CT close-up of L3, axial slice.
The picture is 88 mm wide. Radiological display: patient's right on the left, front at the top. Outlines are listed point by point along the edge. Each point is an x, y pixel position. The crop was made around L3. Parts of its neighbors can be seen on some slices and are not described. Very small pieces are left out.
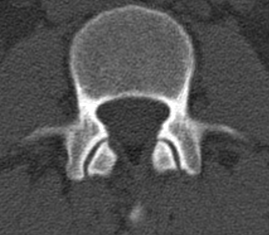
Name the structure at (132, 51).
The vertebral body of L3.
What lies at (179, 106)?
The left pedicle of L3.
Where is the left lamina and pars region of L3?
Outline (177, 116) (185, 118) (191, 117) (192, 119) (201, 121) (205, 125) (205, 132) (201, 140) (201, 148).
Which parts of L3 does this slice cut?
The vertebral body, both pedicles, both transverse processes, both superior articular processes and both laminae with the pars regions.
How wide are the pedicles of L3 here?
Widths on this slice: right pedicle about 7 mm, left pedicle about 7 mm.